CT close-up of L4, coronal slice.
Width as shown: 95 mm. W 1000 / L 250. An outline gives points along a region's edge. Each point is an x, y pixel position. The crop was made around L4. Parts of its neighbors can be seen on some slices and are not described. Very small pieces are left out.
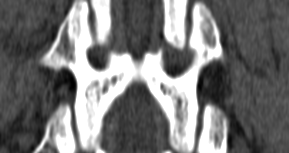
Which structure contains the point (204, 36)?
The left superior articular process of L4.
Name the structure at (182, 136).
The left inferior articular process of L4.
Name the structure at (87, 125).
The right inferior articular process of L4.
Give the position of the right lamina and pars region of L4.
Outline 57,32 70,48 77,51 90,48 89,60 98,70 101,70 106,64 110,50 131,54 135,60 139,60 139,82 135,82 115,102 104,119 102,129 91,109 80,103 74,105 75,79 72,74 65,69 55,72 42,65 42,56.